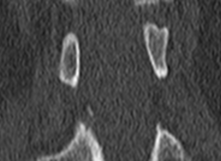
Lumbar spine CT, cropped around L1, coronal slice.
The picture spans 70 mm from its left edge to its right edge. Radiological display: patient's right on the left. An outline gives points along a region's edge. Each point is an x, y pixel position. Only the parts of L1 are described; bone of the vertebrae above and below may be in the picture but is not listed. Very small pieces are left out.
Position of the right pedicle of L1: outline (71, 32) (78, 38) (81, 52) (81, 75) (75, 88) (60, 82) (56, 75) (61, 43).
Left pedicle of L1: outline (154, 24) (170, 31) (166, 79) (155, 77) (143, 40).
The slice cuts L1 through both pedicles. Widths on this slice: right pedicle about 8 mm, left pedicle about 8 mm.